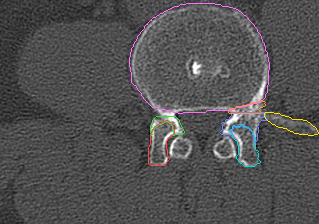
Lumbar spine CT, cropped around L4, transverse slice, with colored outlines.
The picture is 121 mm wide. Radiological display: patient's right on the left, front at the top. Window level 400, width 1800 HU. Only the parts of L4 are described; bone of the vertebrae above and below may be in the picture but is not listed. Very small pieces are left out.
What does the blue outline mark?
The left lamina and pars region of L4.
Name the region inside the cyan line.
The left superior articular process of L4.
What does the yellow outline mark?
The left transverse process of L4.
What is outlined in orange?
The left pedicle of L4.
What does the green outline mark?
The right lamina and pars region of L4.
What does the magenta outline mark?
The vertebral body of L4.
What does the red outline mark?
The right superior articular process of L4.